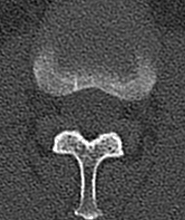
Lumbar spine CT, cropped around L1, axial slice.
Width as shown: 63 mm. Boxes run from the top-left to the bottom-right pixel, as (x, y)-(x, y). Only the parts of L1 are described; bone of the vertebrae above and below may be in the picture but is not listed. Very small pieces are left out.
- Of L1, the slice shows the vertebral body, both laminae and the spinous process.
Vertebral body of L1: box (33, 36)-(157, 101).
Position of the right lamina of L1: box (52, 130)-(90, 160).
The left lamina of L1 is at box (89, 132)-(124, 162).
Spinous process of L1: box (74, 159)-(103, 219).